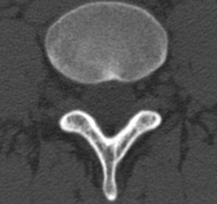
CT of the L4 vertebra, axial slice.
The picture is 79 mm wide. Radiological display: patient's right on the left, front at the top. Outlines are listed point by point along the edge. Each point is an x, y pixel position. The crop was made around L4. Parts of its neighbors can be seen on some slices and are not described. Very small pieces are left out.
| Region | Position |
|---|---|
| vertebral body of L4 | outline 97,0 126,0 155,16 170,39 160,70 139,83 90,87 53,69 43,47 46,28 66,10 |
| right lamina of L4 | outline 76,109 89,112 102,130 111,136 111,154 96,154 79,135 61,131 60,116 |
| left lamina of L4 | outline 140,110 159,112 162,116 161,125 140,137 127,154 111,154 111,136 120,130 135,112 |
| spinous process of L4 | outline 96,154 126,154 116,172 119,193 114,202 108,202 102,192 102,166 |
The slice cuts L4 through the vertebral body, both laminae and the spinous process.